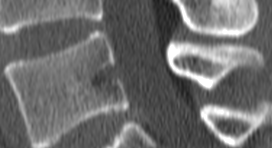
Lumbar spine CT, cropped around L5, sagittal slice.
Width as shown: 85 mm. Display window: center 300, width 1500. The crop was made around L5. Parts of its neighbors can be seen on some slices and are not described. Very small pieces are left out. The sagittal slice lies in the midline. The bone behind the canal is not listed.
The slice cuts L5 through the vertebral body. The body is about 30 mm high at the front, 24 mm centrally and 28 mm at the back.